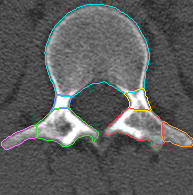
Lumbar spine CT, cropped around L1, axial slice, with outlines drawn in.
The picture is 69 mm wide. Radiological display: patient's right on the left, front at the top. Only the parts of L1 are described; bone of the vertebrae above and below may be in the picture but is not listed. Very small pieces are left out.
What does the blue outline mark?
The right pedicle of L1.
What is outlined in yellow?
The left pedicle of L1.
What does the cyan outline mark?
The vertebral body of L1.
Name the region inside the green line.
The right lamina and pars region of L1.
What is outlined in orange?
The left transverse process of L1.
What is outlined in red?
The left lamina and pars region of L1.
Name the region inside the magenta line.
The right transverse process of L1.